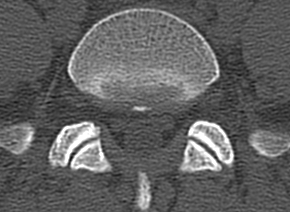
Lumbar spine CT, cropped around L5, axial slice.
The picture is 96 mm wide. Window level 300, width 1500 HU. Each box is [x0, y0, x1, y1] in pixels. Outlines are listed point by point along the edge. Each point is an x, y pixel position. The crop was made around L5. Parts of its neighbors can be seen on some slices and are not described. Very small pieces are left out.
Of L5, the slice shows the vertebral body, both laminae, both inferior articular processes and the spinous process.
{"vertebral body of L5": "box [67, 10, 219, 101]", "right lamina of L5": "box [90, 154, 113, 172]", "left lamina of L5": "outline 183,153 188,160 198,167 205,170 193,172 179,171 182,164", "right inferior articular process of L5": "box [70, 138, 103, 171]", "left inferior articular process of L5": "box [183, 139, 222, 171]", "spinous process of L5": "box [133, 175, 152, 210]"}